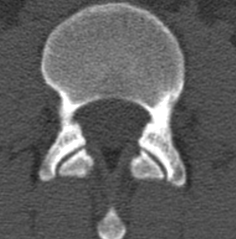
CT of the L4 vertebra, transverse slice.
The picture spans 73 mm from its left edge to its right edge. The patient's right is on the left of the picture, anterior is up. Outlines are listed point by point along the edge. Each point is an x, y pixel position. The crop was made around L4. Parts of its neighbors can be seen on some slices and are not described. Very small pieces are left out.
Vertebral body of L4: outline 104,1 137,4 171,25 187,55 182,95 149,105 88,103 43,83 39,60 50,28.
Right pedicle of L4: outline 57,92 79,100 91,101 75,113 73,117 78,123 60,124 60,117 56,111 61,100.
The left pedicle of L4 is at outline 180,94 172,113 172,125 150,123 148,111 140,104 166,101.
The right superior articular process of L4 is at outline 66,128 79,129 86,137 86,146 70,154 59,164 54,182 40,182 37,172 43,157 54,139.
Position of the left superior articular process of L4: outline 149,122 168,135 187,165 185,188 167,183 160,162 138,145 143,127.
Position of the right lamina and pars region of L4: outline 62,123 79,123 83,133 76,128 67,128 57,136.
Left lamina and pars region of L4: outline 153,123 172,125 173,142 159,127.
- The slice cuts L4 through the vertebral body, both pedicles, both superior articular processes and both laminae with the pars regions.
- On this slice the right pedicle is about 4 mm wide and the left pedicle about 7 mm.